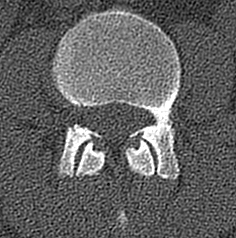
CT of the L3 vertebra, axial slice.
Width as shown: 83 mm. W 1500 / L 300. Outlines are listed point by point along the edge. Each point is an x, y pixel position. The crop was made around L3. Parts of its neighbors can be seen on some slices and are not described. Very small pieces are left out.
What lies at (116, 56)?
The vertebral body of L3.
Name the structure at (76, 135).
The right superior articular process of L3.
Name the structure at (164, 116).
The left pedicle of L3.
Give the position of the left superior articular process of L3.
Outline (151, 124) (168, 128) (172, 132) (174, 151) (180, 168) (178, 179) (162, 179) (157, 175) (154, 150) (140, 135) (134, 135) (142, 127).